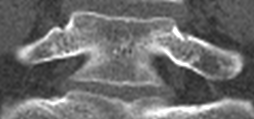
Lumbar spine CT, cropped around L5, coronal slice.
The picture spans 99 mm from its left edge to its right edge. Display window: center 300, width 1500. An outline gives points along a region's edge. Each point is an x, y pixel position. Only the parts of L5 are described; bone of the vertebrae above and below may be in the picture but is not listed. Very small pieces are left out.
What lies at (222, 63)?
The left transverse process of L5.
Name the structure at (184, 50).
The left pedicle of L5.
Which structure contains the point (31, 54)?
The right transverse process of L5.
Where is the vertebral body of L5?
Outline 69,12 175,17 179,24 167,58 154,61 164,88 71,84 84,58 77,56 77,40 65,17.
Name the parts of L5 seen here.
The vertebral body, both pedicles and both transverse processes.